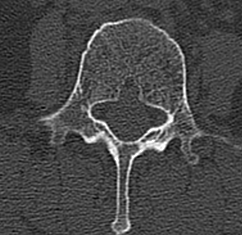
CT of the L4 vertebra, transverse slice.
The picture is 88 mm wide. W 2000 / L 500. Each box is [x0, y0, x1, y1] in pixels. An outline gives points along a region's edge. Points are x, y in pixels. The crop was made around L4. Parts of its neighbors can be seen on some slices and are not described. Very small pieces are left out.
The slice cuts L4 through the vertebral body, both pedicles, both transverse processes, both laminae with the pars regions and the spinous process.
Vertebral body of L4: box [72, 16, 187, 109].
Right pedicle of L4: box [49, 90, 97, 120].
Left pedicle of L4: box [160, 92, 195, 123].
Position of the right transverse process of L4: box [42, 114, 56, 130].
The left transverse process of L4 is at outline 201,129 203,129 205,131 213,131 209,132 208,133 209,133 213,133 215,135 217,134 217,135 220,137 222,136 224,137 228,137 229,141 226,144 225,142 224,142 221,144 221,141 220,140 218,141 219,139 217,137 216,138 211,136 201,136 200,135 198,136 196,131 200,131.
The right lamina and pars region of L4 is at box [48, 119, 126, 160].
Position of the left lamina and pars region of L4: box [124, 123, 201, 163].
The spinous process of L4 is at box [111, 159, 134, 234].